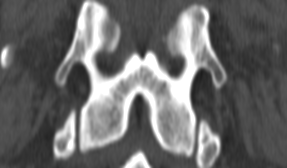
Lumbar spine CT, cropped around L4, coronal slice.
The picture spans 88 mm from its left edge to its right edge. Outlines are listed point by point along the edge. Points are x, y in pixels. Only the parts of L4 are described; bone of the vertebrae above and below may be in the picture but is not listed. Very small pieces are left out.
Of L4, the slice shows the right transverse process, both superior articular processes, both laminae with the pars regions and both inferior articular processes.
Right transverse process of L4: outline 5,45 17,47 13,65 6,70 0,65 0,51.
The right superior articular process of L4 is at outline 83,0 97,0 107,6 111,16 109,43 93,58 74,61 69,49.
Left superior articular process of L4: outline 195,3 207,5 211,14 212,49 205,61 183,58 167,43 178,15.
Position of the right lamina and pars region of L4: outline 69,49 69,55 75,61 98,55 98,68 108,77 116,73 125,57 133,51 143,55 143,97 138,95 133,103 125,137 108,147 101,147 100,143 101,112 87,101 89,81 86,70 78,65 63,88 54,83 57,66.
Left lamina and pars region of L4: outline 212,47 228,72 227,84 223,88 214,88 208,72 204,69 196,75 192,88 194,110 187,110 175,120 170,149 161,150 152,134 147,105 143,99 143,54 154,51 170,74 175,77 183,67 183,58 204,61.
The right inferior articular process of L4 is at outline 86,100 95,104 102,114 101,147 81,153 78,146 78,113.
The left inferior articular process of L4 is at outline 186,110 195,110 198,118 195,150 189,159 169,151 172,125.